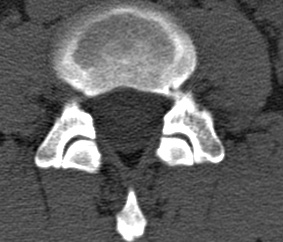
CT of the L4 vertebra, transverse slice.
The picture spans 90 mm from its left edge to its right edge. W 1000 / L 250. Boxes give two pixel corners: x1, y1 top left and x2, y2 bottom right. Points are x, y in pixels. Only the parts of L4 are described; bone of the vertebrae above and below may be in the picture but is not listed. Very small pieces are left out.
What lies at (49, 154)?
The right superior articular process of L4.
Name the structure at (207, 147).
The left superior articular process of L4.
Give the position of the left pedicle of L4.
Box x1=171 y1=95 x2=198 y2=110.